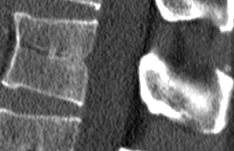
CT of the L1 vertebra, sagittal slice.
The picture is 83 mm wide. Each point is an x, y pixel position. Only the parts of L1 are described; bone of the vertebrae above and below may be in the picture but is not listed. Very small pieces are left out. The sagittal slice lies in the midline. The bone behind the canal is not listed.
The slice cuts L1 through the vertebral body. The body is about 28 mm high at the front, 26 mm centrally and 32 mm at the back. The bony canal measures about 18 mm from front to back in the midline.
The vertebral body of L1 is at (48, 57).